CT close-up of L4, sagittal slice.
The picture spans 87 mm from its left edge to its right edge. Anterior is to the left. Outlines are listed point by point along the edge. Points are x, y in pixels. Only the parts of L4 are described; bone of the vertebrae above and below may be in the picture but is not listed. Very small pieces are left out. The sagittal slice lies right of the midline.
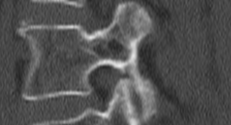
Of L4, the slice shows the vertebral body, the right pedicle, the right superior articular process, the right lamina and pars region and the right inferior articular process.
The vertebral body of L4 is at outline (21, 20) (33, 25) (82, 24) (87, 29) (90, 83) (96, 92) (88, 97) (53, 97) (43, 102) (27, 102) (19, 97) (31, 58) (25, 42) (14, 33) (17, 30) (13, 26).
Right pedicle of L4: outline (100, 28) (109, 31) (112, 45) (111, 66) (102, 65) (96, 71) (88, 73) (91, 69) (87, 64) (87, 31) (95, 31).
Position of the right superior articular process of L4: outline (118, 2) (140, 3) (147, 8) (151, 21) (154, 20) (154, 34) (146, 35) (141, 45) (124, 42) (105, 31).
Right lamina and pars region of L4: outline (109, 31) (125, 42) (140, 45) (138, 48) (138, 67) (139, 71) (147, 78) (133, 79) (111, 67) (112, 46).
Position of the right inferior articular process of L4: outline (134, 78) (149, 78) (158, 90) (158, 112) (146, 123) (140, 122) (142, 98) (136, 88) (132, 87).